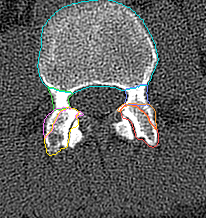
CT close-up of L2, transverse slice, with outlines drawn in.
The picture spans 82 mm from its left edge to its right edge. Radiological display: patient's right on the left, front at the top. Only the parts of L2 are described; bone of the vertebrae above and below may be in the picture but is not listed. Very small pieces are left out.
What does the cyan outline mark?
The vertebral body of L2.
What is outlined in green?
The right pedicle of L2.
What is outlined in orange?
The left lamina and pars region of L2.
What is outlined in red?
The left superior articular process of L2.
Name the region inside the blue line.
The left pedicle of L2.
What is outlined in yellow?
The right superior articular process of L2.
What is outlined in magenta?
The right lamina and pars region of L2.